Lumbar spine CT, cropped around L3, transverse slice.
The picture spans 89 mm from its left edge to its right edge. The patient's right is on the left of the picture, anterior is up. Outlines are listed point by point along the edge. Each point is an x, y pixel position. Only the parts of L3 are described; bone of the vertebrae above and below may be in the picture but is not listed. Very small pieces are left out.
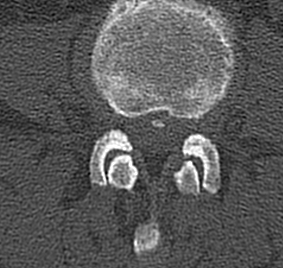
Position of the right lamina of L3: outline 134,165 140,172 133,191 119,190 117,187 128,178.
Position of the left lamina of L3: outline 179,170 183,176 185,185 194,194 183,194 177,189 177,186 172,177 173,172.
Right inferior articular process of L3: outline 124,153 130,154 134,161 128,179 117,188 103,185 109,162 116,155.
Left inferior articular process of L3: outline 188,159 195,163 200,173 201,192 198,195 185,186 180,172 180,167.
Spinous process of L3: outline 151,215 159,223 162,242 152,252 136,254 133,251 135,229 147,222.
- Of L3, the slice shows both laminae, both inferior articular processes and the spinous process.